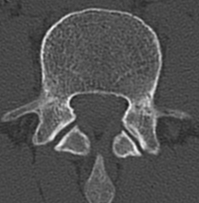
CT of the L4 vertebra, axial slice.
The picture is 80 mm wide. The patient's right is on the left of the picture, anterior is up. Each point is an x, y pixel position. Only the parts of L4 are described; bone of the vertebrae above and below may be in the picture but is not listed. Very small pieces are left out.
Parts of L4 on this slice: the vertebral body, both pedicles, both transverse processes, both superior articular processes and both laminae with the pars regions.
The vertebral body of L4 is at (97, 50).
The right pedicle of L4 is at (45, 98).
Position of the left pedicle of L4: (149, 100).
Right transverse process of L4: (12, 114).
The left transverse process of L4 is at (177, 113).
The right superior articular process of L4 is at (48, 128).
Position of the left superior articular process of L4: (143, 129).
Position of the right lamina and pars region of L4: (43, 110).
The left lamina and pars region of L4 is at (153, 112).